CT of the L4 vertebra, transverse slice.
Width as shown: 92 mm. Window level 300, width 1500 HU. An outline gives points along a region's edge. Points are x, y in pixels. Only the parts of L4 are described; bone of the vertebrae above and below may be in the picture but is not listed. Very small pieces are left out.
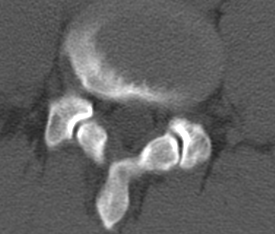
Parts of L4 on this slice: both laminae, both inferior articular processes and the spinous process.
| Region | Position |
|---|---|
| right lamina of L4 | outline 98,125 106,130 109,139 106,144 106,157 102,164 95,164 85,153; outline 125,158 128,158 124,175 109,176 109,168 113,161 |
| left lamina of L4 | outline 156,138 160,157 169,172 148,172 132,178 124,176 127,159 137,157 146,143 |
| right inferior articular process of L4 | outline 90,121 95,121 98,128 85,153 76,143 76,132 82,123 |
| left inferior articular process of L4 | outline 168,130 177,138 180,156 186,168 176,168 169,172 164,166 155,137 |
| spinous process of L4 | outline 112,175 131,177 130,206 124,218 107,231 95,205 104,183 |